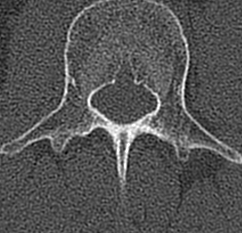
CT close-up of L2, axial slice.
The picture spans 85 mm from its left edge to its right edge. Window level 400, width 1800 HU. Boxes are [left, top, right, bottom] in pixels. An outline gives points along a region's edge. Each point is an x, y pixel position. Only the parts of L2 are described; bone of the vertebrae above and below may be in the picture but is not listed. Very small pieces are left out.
Findings: Parts of L2 on this slice: the vertebral body, both pedicles, both transverse processes, both laminae with the pars regions and the spinous process. On this slice the right pedicle is about 11 mm wide and the left pedicle about 11 mm. On this slice the pedicles lie about 22 mm apart.
Vertebral body of L2: box [61, 0, 191, 98].
Position of the right pedicle of L2: box [52, 91, 96, 112].
The left pedicle of L2 is at box [154, 91, 190, 115].
The right transverse process of L2 is at outline 51,111 54,112 52,117 53,137 50,141 36,142 15,156 0,154 0,146 8,139 21,134.
Left transverse process of L2: outline 194,120 218,138 239,150 241,153 241,164 229,163 207,150 195,148.
Position of the right lamina and pars region of L2: box [50, 109, 123, 152].
Position of the left lamina and pars region of L2: box [123, 110, 195, 161].
The spinous process of L2 is at box [112, 140, 134, 208].